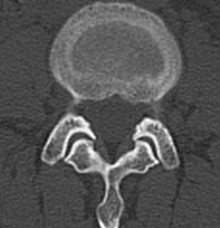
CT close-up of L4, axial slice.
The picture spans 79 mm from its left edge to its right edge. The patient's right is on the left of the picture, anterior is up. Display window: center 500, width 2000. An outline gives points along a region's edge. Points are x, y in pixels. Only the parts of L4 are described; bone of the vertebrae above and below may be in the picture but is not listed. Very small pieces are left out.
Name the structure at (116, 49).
The vertebral body of L4.
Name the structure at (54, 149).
The right superior articular process of L4.
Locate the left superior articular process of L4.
Outline (144, 117) (161, 120) (169, 128) (181, 159) (177, 169) (168, 171) (162, 167) (148, 138) (132, 139) (135, 125).